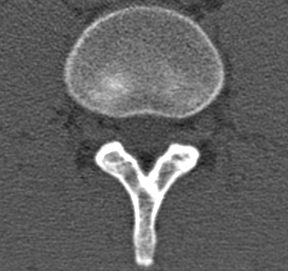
CT close-up of L3, transverse slice.
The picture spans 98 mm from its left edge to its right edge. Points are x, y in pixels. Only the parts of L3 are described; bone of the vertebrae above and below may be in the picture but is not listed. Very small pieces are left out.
Parts of L3 on this slice: the vertebral body, both laminae and the spinous process.
{"vertebral body of L3": "(142, 60)", "right lamina of L3": "(112, 158)", "left lamina of L3": "(179, 159)", "spinous process of L3": "(146, 205)"}